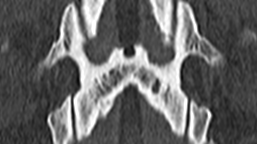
CT of the L4 vertebra, coronal slice.
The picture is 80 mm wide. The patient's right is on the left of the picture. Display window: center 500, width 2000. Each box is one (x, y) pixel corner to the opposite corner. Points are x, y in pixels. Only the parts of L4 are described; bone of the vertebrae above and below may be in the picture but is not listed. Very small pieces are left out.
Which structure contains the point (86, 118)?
The right inferior articular process of L4.
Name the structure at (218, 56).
The left transverse process of L4.
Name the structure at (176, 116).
The left inferior articular process of L4.
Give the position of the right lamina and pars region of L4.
Box (39, 40) to (132, 119).